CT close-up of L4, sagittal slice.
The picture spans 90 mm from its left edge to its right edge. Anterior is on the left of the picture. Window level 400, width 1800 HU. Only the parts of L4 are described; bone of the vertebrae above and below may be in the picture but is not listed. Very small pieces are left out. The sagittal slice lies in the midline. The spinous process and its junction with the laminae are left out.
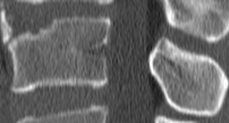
- The slice cuts L4 through the vertebral body.